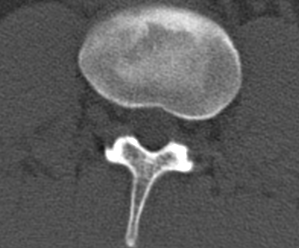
CT close-up of L3, transverse slice.
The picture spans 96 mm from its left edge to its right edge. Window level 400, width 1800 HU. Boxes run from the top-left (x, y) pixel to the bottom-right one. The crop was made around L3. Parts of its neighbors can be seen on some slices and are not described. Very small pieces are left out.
- Parts of L3 on this slice: the vertebral body, both laminae and the spinous process.
Vertebral body of L3: box (77, 1) to (243, 122).
The right lamina of L3 is at box (103, 133) to (149, 179).
Position of the left lamina of L3: box (143, 140) to (196, 183).
The spinous process of L3 is at box (123, 179) to (155, 247).